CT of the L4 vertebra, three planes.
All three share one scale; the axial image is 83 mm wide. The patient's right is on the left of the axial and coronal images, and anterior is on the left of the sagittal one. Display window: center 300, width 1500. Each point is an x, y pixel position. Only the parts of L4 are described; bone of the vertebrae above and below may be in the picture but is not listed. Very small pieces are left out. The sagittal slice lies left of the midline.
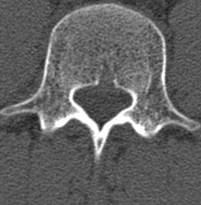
Image 1, axial, parts of L4: vertebral body of L4 at (107, 44); right pedicle of L4 at (50, 91); left pedicle of L4 at (154, 97); right transverse process of L4 at (29, 105); left transverse process of L4 at (176, 118); right superior articular process of L4 at (47, 130); right lamina and pars region of L4 at (58, 114); left lamina and pars region of L4 at (146, 121); spinous process of L4 at (98, 146).
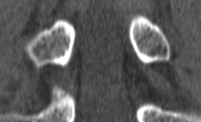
Image 2, coronal, parts of L4: right pedicle of L4 at (56, 45); left pedicle of L4 at (149, 43); right transverse process of L4 at (32, 45).
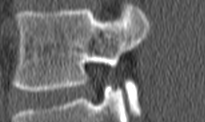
Image 3, sagittal, parts of L4: vertebral body of L4 at (52, 49); left pedicle of L4 at (97, 49); left superior articular process of L4 at (133, 21); left lamina and pars region of L4 at (118, 44); left inferior articular process of L4 at (132, 94).
On image 1 the right pedicle is about 15 mm wide and the left pedicle about 16 mm. On image 1 the pedicles lie about 23 mm apart. Midline anteroposterior diameter of the bony canal: about 14 mm.